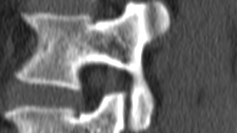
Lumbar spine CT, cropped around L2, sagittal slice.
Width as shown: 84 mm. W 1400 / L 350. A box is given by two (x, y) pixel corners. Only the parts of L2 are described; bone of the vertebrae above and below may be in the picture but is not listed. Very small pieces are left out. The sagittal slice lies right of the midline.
The slice cuts L2 through the vertebral body, the right pedicle, the right superior articular process, the right lamina and pars region and the right inferior articular process.
Position of the vertebral body of L2: box (15, 12)-(96, 92).
Right pedicle of L2: box (87, 19)-(114, 67).
The right superior articular process of L2 is at box (116, 2)-(153, 47).
Right lamina and pars region of L2: box (113, 19)-(151, 93).
Position of the right inferior articular process of L2: box (129, 89)-(154, 132).